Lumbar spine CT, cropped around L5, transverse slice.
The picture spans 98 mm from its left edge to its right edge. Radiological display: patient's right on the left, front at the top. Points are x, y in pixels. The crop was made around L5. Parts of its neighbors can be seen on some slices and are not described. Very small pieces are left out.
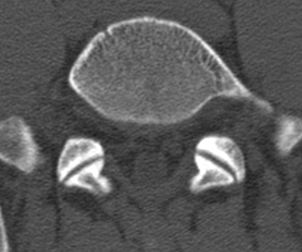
Vertebral body of L5: (145, 70).
Left pedicle of L5: (241, 93).
Left transverse process of L5: (262, 106).
The right lamina of L5 is at (101, 185).
Left lamina and pars region of L5: (196, 184).
The right inferior articular process of L5 is at (84, 178).
Left inferior articular process of L5: (214, 175).
Findings: The slice cuts L5 through the vertebral body, the left pedicle, the left transverse process, the right lamina, the left lamina and pars region and both inferior articular processes.